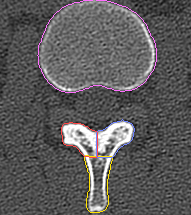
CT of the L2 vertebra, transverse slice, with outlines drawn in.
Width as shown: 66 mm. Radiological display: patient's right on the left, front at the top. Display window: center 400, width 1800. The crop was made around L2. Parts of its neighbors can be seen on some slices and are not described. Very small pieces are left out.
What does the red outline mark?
The right lamina of L2.
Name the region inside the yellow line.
The spinous process of L2.
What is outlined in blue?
The left lamina of L2.
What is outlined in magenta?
The vertebral body of L2.